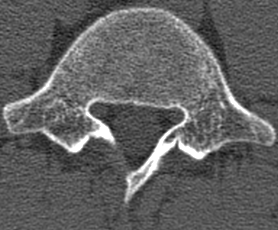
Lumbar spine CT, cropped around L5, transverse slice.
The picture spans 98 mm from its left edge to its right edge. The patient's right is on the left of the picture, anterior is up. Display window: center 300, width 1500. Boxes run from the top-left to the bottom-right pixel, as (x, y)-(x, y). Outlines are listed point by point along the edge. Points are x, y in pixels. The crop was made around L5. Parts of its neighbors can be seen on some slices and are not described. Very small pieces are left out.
The slice cuts L5 through the vertebral body, both pedicles, both transverse processes, both laminae with the pars regions and the spinous process.
Vertebral body of L5: box (48, 5)-(230, 109).
Right pedicle of L5: box (37, 80)-(93, 114).
Position of the left pedicle of L5: box (180, 89)-(239, 122).
Right transverse process of L5: box (1, 90)-(49, 135).
Left transverse process of L5: box (229, 104)-(277, 146).
Right lamina and pars region of L5: box (40, 111)-(116, 154).
The left lamina and pars region of L5 is at outline (182, 121) (229, 122) (234, 141) (199, 162) (189, 155) (181, 155) (177, 145) (171, 155) (161, 159) (157, 172) (142, 186) (143, 176) (132, 173) (155, 144).
Spinous process of L5: box (123, 173)-(143, 206).